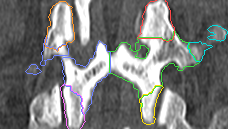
Lumbar spine CT, cropped around L4, coronal slice, with regions outlined in color.
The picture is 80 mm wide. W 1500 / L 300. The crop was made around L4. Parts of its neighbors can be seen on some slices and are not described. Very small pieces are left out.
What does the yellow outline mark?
The left inferior articular process of L4.
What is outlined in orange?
The right superior articular process of L4.
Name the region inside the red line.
The left superior articular process of L4.
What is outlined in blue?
The right lamina and pars region of L4.
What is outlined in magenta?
The right inferior articular process of L4.
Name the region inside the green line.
The left lamina and pars region of L4.
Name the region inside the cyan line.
The left transverse process of L4.